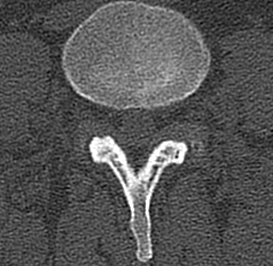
CT close-up of L4, transverse slice.
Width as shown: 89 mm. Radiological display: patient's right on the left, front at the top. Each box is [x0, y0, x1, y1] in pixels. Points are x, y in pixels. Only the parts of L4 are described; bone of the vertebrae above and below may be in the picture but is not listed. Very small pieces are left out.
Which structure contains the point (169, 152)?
The left lamina of L4.
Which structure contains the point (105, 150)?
The right lamina of L4.
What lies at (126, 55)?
The vertebral body of L4.
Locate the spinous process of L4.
Box [122, 186, 155, 263].